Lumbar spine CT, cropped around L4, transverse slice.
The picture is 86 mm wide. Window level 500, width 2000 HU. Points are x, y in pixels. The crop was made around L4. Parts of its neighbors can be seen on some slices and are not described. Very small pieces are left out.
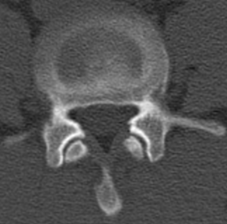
The slice cuts L4 through the vertebral body, both pedicles, both transverse processes, both superior articular processes and both laminae with the pars regions. Widths on this slice: right pedicle about 7 mm, left pedicle about 10 mm.
{"vertebral body of L4": "(103, 80)", "right pedicle of L4": "(59, 112)", "left pedicle of L4": "(154, 106)", "right transverse process of L4": "(13, 139)", "left transverse process of L4": "(214, 127)", "right superior articular process of L4": "(62, 133)", "left superior articular process of L4": "(148, 128)", "right lamina and pars region of L4": "(45, 129)", "left lamina and pars region of L4": "(167, 127)"}